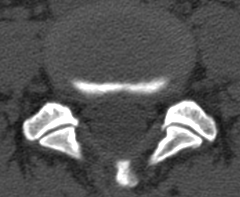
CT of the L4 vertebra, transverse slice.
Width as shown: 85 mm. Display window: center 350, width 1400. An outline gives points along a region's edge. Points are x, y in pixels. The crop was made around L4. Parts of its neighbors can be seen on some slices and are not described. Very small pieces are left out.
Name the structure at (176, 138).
The left inferior articular process of L4.
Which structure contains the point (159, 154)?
The left lamina of L4.
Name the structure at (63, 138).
The right inferior articular process of L4.
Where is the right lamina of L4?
Outline (77, 141) (83, 151) (82, 160) (71, 159) (62, 152) (69, 149).